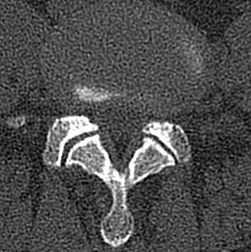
Lumbar spine CT, cropped around L4, transverse slice.
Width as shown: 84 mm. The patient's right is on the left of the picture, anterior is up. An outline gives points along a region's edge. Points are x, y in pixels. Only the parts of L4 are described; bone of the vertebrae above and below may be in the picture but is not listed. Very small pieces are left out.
Vertebral body of L4: outline 181,38 193,41 202,51 204,73 198,80 192,78 189,66 184,60 180,48.
Position of the right lamina of L4: outline 102,143 116,167 124,172 123,185 107,187 97,177 89,175 81,168.
The left lamina of L4 is at outline 143,144 165,168 161,172 135,184 125,184 125,172 135,150.
Position of the right inferior articular process of L4: outline 95,133 100,134 101,144 95,153 81,168 66,167 65,157 72,144.
Position of the left inferior articular process of L4: outline 144,138 157,140 175,157 175,165 165,168 160,164 144,146.
The spinous process of L4 is at outline 123,184 134,185 128,194 128,203 136,226 125,244 112,248 103,241 100,223 111,205 108,186.
The slice cuts L4 through the vertebral body, both laminae, both inferior articular processes and the spinous process.